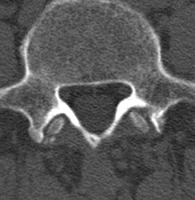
CT of the L4 vertebra, 5 transverse slices.
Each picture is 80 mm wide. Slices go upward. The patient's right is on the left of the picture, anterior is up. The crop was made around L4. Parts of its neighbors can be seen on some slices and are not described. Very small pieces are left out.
Image 1, axial, parts of L4: both inferior articular processes.
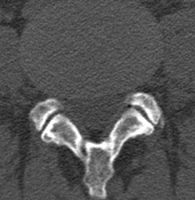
Image 2, axial, parts of L4: both laminae, both inferior articular processes and the spinous process.
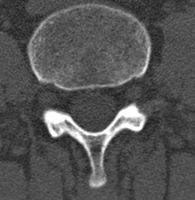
Image 3, axial, parts of L4: the vertebral body, both laminae and the spinous process.
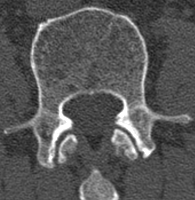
Image 4, axial, parts of L4: the vertebral body, both pedicles, both transverse processes, both superior articular processes and both laminae with the pars regions.
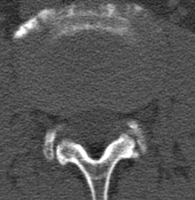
Image 5, axial, parts of L4: the vertebral body and both superior articular processes.
- Width of the right pedicle on image 4: about 11 mm.
- Midline anteroposterior diameter of the bony canal: about 18 mm.
- The vertebral body measures about 48 mm across at its waist and 35 mm from front to back.